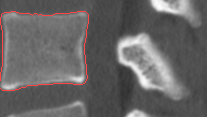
Lumbar spine CT, cropped around L4, sagittal slice, with outlines drawn in.
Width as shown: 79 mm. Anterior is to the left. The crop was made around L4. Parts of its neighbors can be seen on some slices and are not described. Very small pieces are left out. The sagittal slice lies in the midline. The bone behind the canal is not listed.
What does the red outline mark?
The vertebral body of L4.